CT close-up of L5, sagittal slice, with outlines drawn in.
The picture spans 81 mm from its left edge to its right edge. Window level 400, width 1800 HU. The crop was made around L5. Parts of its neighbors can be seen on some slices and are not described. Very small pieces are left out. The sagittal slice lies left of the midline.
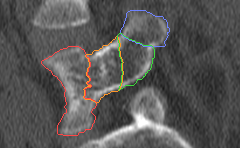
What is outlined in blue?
The left superior articular process of L5.
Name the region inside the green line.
The left lamina and pars region of L5.
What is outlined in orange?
The left pedicle of L5.
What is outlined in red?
The vertebral body of L5.